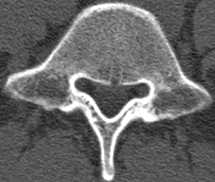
CT close-up of L5, three planes.
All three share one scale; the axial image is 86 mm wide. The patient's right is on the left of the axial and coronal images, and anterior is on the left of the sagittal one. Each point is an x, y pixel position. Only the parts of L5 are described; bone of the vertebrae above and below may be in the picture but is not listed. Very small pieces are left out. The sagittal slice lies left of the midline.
Image 1, axial, parts of L5: vertebral body of L5 at (122, 44); right pedicle of L5 at (52, 74); left pedicle of L5 at (174, 82); right transverse process of L5 at (24, 85); left transverse process of L5 at (197, 97); right lamina and pars region of L5 at (69, 100); left lamina and pars region of L5 at (149, 108); spinous process of L5 at (106, 163).
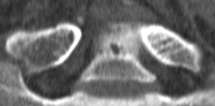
Image 2, coronal, parts of L5: vertebral body of L5 at (117, 58); right pedicle of L5 at (65, 37); left pedicle of L5 at (165, 46); right transverse process of L5 at (22, 44); left transverse process of L5 at (193, 46); right superior articular process of L5 at (79, 19); right lamina and pars region of L5 at (29, 69); left lamina and pars region of L5 at (193, 68).
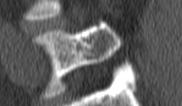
Image 3, sagittal, parts of L5: vertebral body of L5 at (56, 42); left pedicle of L5 at (82, 44); left lamina and pars region of L5 at (107, 43).
Summary: Midline anteroposterior diameter of the bony canal: about 12 mm.